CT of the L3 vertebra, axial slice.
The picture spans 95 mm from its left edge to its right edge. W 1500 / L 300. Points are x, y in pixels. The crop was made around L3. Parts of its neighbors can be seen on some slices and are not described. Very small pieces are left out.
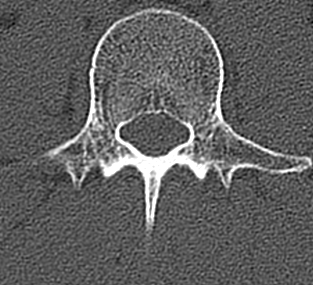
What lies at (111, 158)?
The right lamina and pars region of L3.
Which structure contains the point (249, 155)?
The left transverse process of L3.
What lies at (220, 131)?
The left pedicle of L3.
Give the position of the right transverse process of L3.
(62, 154).
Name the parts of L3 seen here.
The vertebral body, both pedicles, both transverse processes, both laminae with the pars regions and the spinous process.
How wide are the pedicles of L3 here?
Widths on this slice: right pedicle about 12 mm, left pedicle about 13 mm.